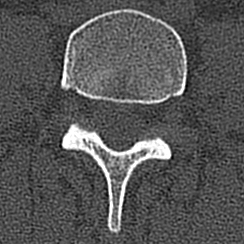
Lumbar spine CT, cropped around L4, axial slice.
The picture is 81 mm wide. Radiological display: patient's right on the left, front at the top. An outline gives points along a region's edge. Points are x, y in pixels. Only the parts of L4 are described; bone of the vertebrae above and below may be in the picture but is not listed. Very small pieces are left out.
Position of the vertebral body of L4: outline (123, 6) (160, 15) (180, 31) (190, 59) (183, 97) (127, 107) (59, 88) (68, 31).
The right lamina of L4 is at outline (70, 124) (97, 131) (110, 147) (118, 150) (116, 184) (107, 184) (103, 173) (87, 154) (61, 148) (62, 135).
Position of the left lamina of L4: outline (156, 136) (162, 136) (170, 144) (173, 151) (171, 159) (147, 161) (133, 173) (127, 184) (116, 184) (118, 150) (127, 149) (140, 139).
Position of the spinous process of L4: outline (108, 184) (126, 184) (122, 224) (116, 234) (108, 231).
Parts of L4 on this slice: the vertebral body, both laminae and the spinous process.